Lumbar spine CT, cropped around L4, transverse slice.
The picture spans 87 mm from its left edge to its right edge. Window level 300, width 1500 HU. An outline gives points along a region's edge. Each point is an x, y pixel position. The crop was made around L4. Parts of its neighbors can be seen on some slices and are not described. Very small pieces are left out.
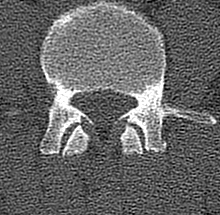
The slice cuts L4 through the vertebral body, both pedicles, the left transverse process, both superior articular processes and the left lamina and pars region.
The vertebral body of L4 is at outline (98, 0) (132, 6) (165, 35) (164, 89) (130, 96) (102, 90) (75, 94) (48, 85) (40, 61) (48, 27) (69, 8).
The right pedicle of L4 is at outline (49, 85) (74, 92) (76, 95) (72, 99) (71, 106) (52, 107).
The left pedicle of L4 is at outline (161, 88) (164, 89) (164, 98) (168, 107) (137, 107) (136, 101) (131, 96) (135, 93) (156, 91).
Position of the left transverse process of L4: outline (170, 105) (200, 112) (208, 112) (217, 120) (217, 123) (214, 125) (203, 125) (197, 122) (172, 117) (169, 115) (168, 106).
Position of the right superior articular process of L4: outline (68, 106) (81, 109) (90, 122) (84, 119) (68, 129) (63, 137) (59, 154) (42, 154) (39, 144) (49, 117) (52, 113).
Position of the left superior articular process of L4: outline (136, 107) (153, 114) (162, 127) (163, 135) (168, 143) (165, 153) (155, 154) (147, 151) (141, 130) (136, 125) (123, 119) (122, 116) (125, 113).
The left lamina and pars region of L4 is at outline (138, 107) (168, 107) (169, 115) (162, 127) (152, 114).